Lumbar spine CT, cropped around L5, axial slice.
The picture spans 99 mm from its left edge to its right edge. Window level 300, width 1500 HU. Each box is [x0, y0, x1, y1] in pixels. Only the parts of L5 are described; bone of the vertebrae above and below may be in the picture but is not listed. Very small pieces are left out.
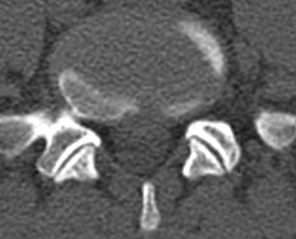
Position of the vertebral body of L5: box [176, 19, 226, 76].
The right lamina of L5 appears in 2 pieces: box [84, 163, 101, 181]; box [141, 181, 148, 198].
The left lamina of L5 appears in 2 pieces: box [148, 181, 156, 198]; box [181, 153, 204, 181].
The right inferior articular process of L5 is at box [54, 146, 94, 183].
Left inferior articular process of L5: box [190, 138, 223, 176].
Position of the spinous process of L5: box [141, 198, 161, 231].
- The slice cuts L5 through the vertebral body, both laminae, both inferior articular processes and the spinous process.